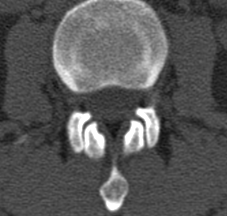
CT of the L2 vertebra, axial slice.
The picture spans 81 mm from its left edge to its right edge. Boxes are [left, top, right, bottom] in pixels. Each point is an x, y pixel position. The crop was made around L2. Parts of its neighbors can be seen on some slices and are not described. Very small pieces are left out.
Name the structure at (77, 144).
The right inferior articular process of L2.
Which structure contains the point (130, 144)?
The left lamina of L2.
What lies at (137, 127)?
The left inferior articular process of L2.
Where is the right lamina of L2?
Box [82, 127, 106, 160].